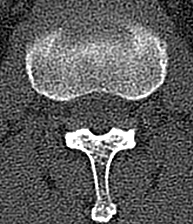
CT of the L1 vertebra, axial slice.
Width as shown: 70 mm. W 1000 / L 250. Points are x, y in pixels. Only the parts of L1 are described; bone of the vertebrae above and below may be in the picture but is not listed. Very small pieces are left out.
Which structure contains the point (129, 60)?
The vertebral body of L1.
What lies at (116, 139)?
The left lamina of L1.
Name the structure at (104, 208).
The spinous process of L1.
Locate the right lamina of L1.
(82, 139).